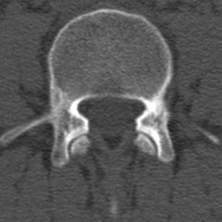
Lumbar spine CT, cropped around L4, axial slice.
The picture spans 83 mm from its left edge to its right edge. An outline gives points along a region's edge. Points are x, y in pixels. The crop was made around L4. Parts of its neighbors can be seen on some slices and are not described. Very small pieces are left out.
Parts of L4 on this slice: the vertebral body, both pedicles, both transverse processes, both superior articular processes and both laminae with the pars regions. On this slice the pedicles lie about 24 mm apart.
Position of the vertebral body of L4: outline (102, 7) (143, 14) (162, 31) (174, 60) (166, 93) (141, 101) (83, 101) (50, 89) (46, 57) (56, 33) (72, 17).
The right pedicle of L4 is at outline (50, 89) (82, 99) (79, 113) (48, 117) (46, 110) (49, 103).
The left pedicle of L4 is at outline (165, 93) (169, 103) (169, 114) (146, 114) (143, 112) (144, 108) (140, 101) (142, 99).
Right transverse process of L4: outline (46, 112) (49, 117) (48, 123) (42, 124) (6, 146) (0, 143) (0, 135) (8, 128) (40, 116).
The left transverse process of L4 is at outline (192, 125) (195, 125) (201, 129) (204, 129) (210, 133) (216, 134) (220, 138) (221, 141) (220, 145) (214, 145) (204, 136) (203, 133) (201, 133) (195, 128) (193, 128).
The right superior articular process of L4 is at outline (80, 113) (88, 118) (89, 131) (72, 142) (69, 147) (69, 162) (64, 168) (56, 169) (50, 162) (54, 136) (71, 116).
The left superior articular process of L4 is at outline (142, 112) (156, 117) (169, 129) (176, 152) (175, 159) (171, 163) (159, 161) (152, 140) (147, 135) (136, 131) (136, 117).
Position of the right lamina and pars region of L4: outline (72, 114) (77, 114) (72, 116) (59, 129) (54, 136) (52, 127) (48, 123) (49, 117) (51, 115) (53, 116) (54, 115) (71, 115).
Left lamina and pars region of L4: outline (164, 113) (170, 113) (173, 118) (170, 121) (169, 129) (155, 117) (150, 114).